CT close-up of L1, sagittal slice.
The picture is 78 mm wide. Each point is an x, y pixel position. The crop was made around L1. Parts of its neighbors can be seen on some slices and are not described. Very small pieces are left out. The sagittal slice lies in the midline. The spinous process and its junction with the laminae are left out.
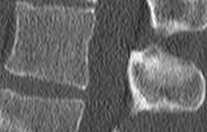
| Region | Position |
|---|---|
| vertebral body of L1 | (51, 42) |
The slice cuts L1 through the vertebral body. Body height: about 30 mm anterior, 29 mm central, 35 mm posterior. The bony canal measures about 15 mm from front to back in the midline.